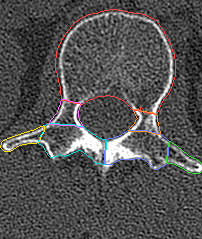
CT of the L1 vertebra, axial slice, with colored outlines.
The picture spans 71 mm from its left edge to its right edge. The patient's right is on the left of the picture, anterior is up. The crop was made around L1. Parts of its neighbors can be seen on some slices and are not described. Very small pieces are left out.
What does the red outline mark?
The vertebral body of L1.
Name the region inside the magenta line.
The right pedicle of L1.
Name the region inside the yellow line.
The right transverse process of L1.
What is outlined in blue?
The left lamina and pars region of L1.
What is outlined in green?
The left transverse process of L1.
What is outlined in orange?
The left pedicle of L1.
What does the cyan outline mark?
The right lamina and pars region of L1.